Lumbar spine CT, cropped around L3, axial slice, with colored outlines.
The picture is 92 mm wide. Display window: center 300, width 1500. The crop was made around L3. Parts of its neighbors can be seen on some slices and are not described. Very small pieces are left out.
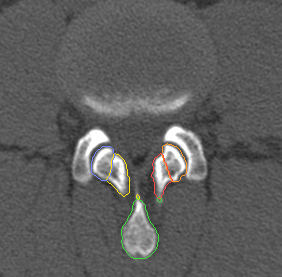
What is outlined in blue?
The right inferior articular process of L3.
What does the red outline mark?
The left lamina of L3.
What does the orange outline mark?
The left inferior articular process of L3.
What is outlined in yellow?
The right lamina of L3.
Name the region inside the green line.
The spinous process of L3.